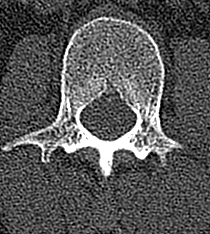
Lumbar spine CT, cropped around L2, axial slice.
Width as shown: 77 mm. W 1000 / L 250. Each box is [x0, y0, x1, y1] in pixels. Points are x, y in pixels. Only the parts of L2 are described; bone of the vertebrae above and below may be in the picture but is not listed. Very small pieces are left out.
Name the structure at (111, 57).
The vertebral body of L2.
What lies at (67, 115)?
The right pedicle of L2.
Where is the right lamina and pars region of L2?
Box [39, 126, 107, 163].
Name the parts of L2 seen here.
The vertebral body, both pedicles, both transverse processes, both laminae with the pars regions and the spinous process.
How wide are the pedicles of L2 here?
On this slice the right pedicle is about 9 mm wide and the left pedicle about 8 mm.